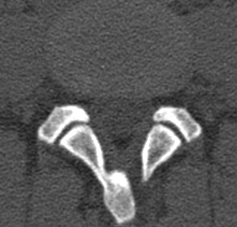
CT of the L4 vertebra, transverse slice.
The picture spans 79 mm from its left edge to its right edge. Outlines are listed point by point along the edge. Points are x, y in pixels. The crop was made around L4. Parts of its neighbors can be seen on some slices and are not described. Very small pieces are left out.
Findings: Of L4, the slice shows both laminae, both inferior articular processes and the spinous process.
The right lamina of L4 is at outline 89,127 100,138 107,159 107,170 109,172 120,170 120,179 97,181 94,172 76,157 76,150.
Position of the left lamina of L4: outline 150,128 171,159 167,160 143,185 138,153.
Position of the right inferior articular process of L4: outline 75,125 88,125 89,128 76,153 72,154 57,142.
Left inferior articular process of L4: outline 158,123 170,126 181,137 182,145 178,148 173,160 151,128.
Position of the spinous process of L4: outline 112,179 128,179 132,190 135,185 135,217 122,226 104,207 103,190 98,181.